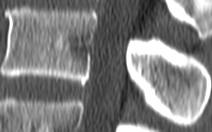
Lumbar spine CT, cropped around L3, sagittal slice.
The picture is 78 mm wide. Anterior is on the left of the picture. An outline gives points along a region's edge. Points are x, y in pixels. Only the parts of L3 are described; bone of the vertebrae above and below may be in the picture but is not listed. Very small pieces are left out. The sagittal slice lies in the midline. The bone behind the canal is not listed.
Position of the vertebral body of L3: outline 24,6 43,12 97,12 99,28 89,50 89,85 51,77 0,76 7,41 4,12.
- The slice cuts L3 through the vertebral body.
- The body is about 25 mm high at the front, 24 mm centrally and 27 mm at the back.
- Midline anteroposterior diameter of the bony canal: about 13 mm.